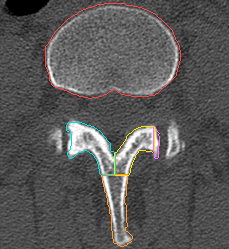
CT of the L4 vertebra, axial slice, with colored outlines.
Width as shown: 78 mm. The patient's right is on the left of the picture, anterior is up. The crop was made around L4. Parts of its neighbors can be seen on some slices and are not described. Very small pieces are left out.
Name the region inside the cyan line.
The right lamina of L4.
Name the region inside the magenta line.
The left inferior articular process of L4.
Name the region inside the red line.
The vertebral body of L4.
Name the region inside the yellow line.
The left lamina of L4.
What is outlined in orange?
The spinous process of L4.